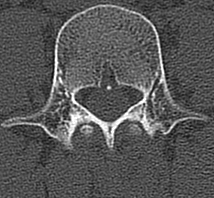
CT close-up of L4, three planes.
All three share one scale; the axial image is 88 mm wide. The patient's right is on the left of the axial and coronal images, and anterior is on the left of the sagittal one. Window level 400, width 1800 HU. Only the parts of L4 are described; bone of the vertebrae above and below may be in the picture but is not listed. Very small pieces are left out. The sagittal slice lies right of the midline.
Image 1, axial, parts of L4: the vertebral body, both pedicles, both transverse processes, both superior articular processes, both laminae with the pars regions and the spinous process.
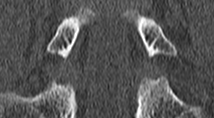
Image 2, coronal, parts of L4: the vertebral body and both pedicles.
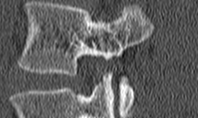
Image 3, sagittal, parts of L4: the vertebral body, the right pedicle, the right superior articular process, the right lamina and pars region and the right inferior articular process.
On image 1 the right pedicle is about 11 mm wide and the left pedicle about 11 mm. The interpedicular distance on image 1 is about 27 mm. Midline anteroposterior diameter of the bony canal: about 14 mm.